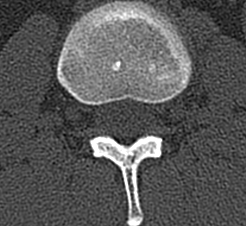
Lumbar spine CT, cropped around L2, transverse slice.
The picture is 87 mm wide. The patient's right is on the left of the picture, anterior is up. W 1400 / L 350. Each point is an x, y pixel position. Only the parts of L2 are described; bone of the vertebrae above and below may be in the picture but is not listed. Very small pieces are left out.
Findings: Parts of L2 on this slice: the vertebral body, both laminae and the spinous process.
The vertebral body of L2 is at (119, 51).
Right lamina of L2: (102, 146).
Position of the left lamina of L2: (150, 146).
Position of the spinous process of L2: (135, 216).